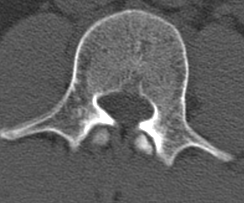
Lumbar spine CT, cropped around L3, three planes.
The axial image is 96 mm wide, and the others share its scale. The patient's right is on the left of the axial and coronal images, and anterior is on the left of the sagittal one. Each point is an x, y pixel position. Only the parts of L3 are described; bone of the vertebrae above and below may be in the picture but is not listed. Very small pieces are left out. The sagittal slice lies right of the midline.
Image 1, axial, parts of L3: vertebral body of L3 at (136, 51); right pedicle of L3 at (74, 96); left pedicle of L3 at (175, 112); right transverse process of L3 at (47, 123); left transverse process of L3 at (197, 141); right superior articular process of L3 at (74, 142); left superior articular process of L3 at (164, 148); right lamina and pars region of L3 at (71, 120); left lamina and pars region of L3 at (179, 134).
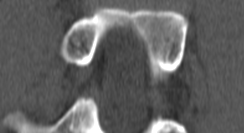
Image 2, coronal, parts of L3: vertebral body of L3 at (162, 32); right pedicle of L3 at (78, 47); left pedicle of L3 at (179, 58).
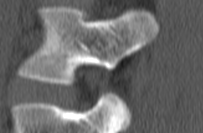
Image 3, sagittal, parts of L3: vertebral body of L3 at (66, 29); right pedicle of L3 at (96, 50); right superior articular process of L3 at (139, 26); right lamina and pars region of L3 at (118, 47).
Widths on image 1: right pedicle about 13 mm, left pedicle about 13 mm. On image 1 the pedicles lie about 26 mm apart.